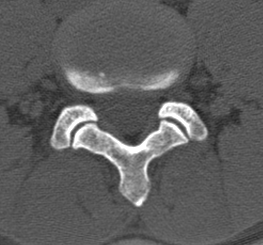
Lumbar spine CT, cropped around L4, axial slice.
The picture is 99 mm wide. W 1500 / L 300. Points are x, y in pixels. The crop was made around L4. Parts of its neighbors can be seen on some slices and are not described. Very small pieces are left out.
Findings: Parts of L4 on this slice: both laminae, both inferior articular processes and the spinous process.
Position of the right lamina of L4: (106, 145).
The left lamina of L4 is at (152, 147).
Right inferior articular process of L4: (84, 136).
Left inferior articular process of L4: (171, 134).
Spinous process of L4: (134, 184).